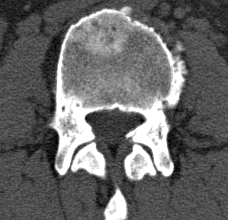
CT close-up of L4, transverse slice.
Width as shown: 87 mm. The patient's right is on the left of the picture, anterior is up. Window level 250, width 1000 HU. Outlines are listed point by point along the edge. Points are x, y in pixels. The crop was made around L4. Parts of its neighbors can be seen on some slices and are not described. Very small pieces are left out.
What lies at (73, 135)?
The right superior articular process of L4.
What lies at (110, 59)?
The vertebral body of L4.
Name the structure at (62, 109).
The right pedicle of L4.
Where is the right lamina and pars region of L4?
Outline 61,118 86,120 87,123 72,123 61,128 58,133 54,130 55,119.
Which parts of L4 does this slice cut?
The vertebral body, both pedicles, both superior articular processes and the right lamina and pars region.